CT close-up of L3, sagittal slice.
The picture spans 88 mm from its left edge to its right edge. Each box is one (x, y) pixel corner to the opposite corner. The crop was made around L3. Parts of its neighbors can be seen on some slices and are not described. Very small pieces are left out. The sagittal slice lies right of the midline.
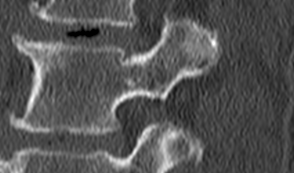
The slice cuts L3 through the vertebral body, the right pedicle, the right superior articular process and the right lamina and pars region.
{"vertebral body of L3": "box (8, 35) to (127, 135)", "right pedicle of L3": "box (119, 51) to (152, 103)", "right superior articular process of L3": "box (151, 15) to (222, 76)", "right lamina and pars region of L3": "box (147, 52) to (194, 102)"}